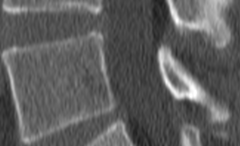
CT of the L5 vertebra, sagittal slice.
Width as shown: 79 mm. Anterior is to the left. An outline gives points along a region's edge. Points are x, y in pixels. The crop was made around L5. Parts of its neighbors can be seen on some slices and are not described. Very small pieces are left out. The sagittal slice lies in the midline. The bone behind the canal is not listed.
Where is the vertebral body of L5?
Outline 85,32 105,33 115,111 24,144 0,50.
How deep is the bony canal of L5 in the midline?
The bony canal measures about 16 mm from front to back in the midline.